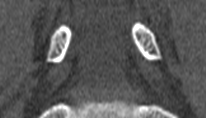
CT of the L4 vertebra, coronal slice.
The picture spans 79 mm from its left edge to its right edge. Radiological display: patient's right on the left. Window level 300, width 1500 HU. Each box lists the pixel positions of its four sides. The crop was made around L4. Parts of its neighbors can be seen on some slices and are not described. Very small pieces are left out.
The slice cuts L4 through both pedicles. On this slice the right pedicle is about 8 mm wide and the left pedicle about 9 mm. The interpedicular distance on this slice is about 24 mm.
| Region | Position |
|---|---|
| right pedicle of L4 | box left=46, top=25, right=72, bottom=64 |
| left pedicle of L4 | box left=131, top=22, right=162, bottom=62 |